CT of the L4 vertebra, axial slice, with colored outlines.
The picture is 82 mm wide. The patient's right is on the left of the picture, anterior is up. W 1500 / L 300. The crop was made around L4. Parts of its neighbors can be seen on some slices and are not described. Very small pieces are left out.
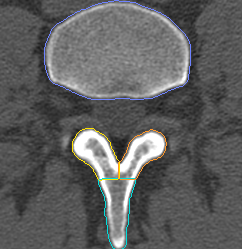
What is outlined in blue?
The vertebral body of L4.
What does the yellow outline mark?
The right lamina of L4.
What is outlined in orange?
The left lamina of L4.
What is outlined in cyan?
The spinous process of L4.